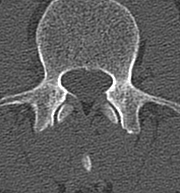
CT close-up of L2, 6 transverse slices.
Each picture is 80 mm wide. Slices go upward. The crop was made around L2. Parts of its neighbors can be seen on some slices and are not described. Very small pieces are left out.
Image 1, axial, parts of L2: both inferior articular processes and the spinous process.
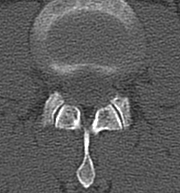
Image 2, axial, parts of L2: both laminae, both inferior articular processes and the spinous process.
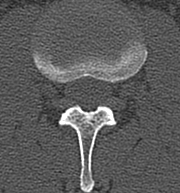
Image 3, axial, parts of L2: the vertebral body, both laminae and the spinous process.
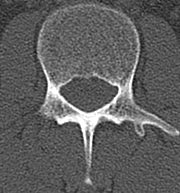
Image 4, axial, parts of L2: the vertebral body, both pedicles, the left transverse process, both laminae with the pars regions and the spinous process.
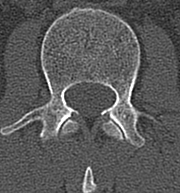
Image 5, axial, parts of L2: the vertebral body, both pedicles, the right transverse process, both superior articular processes and both laminae with the pars regions.
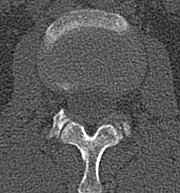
Image 6, axial, parts of L2: the vertebral body and both superior articular processes.
On image 5 the left pedicle is about 7 mm wide. The bony canal measures about 15 mm from front to back in the midline. The body is about 44 mm wide and 33 mm deep at mid-height.